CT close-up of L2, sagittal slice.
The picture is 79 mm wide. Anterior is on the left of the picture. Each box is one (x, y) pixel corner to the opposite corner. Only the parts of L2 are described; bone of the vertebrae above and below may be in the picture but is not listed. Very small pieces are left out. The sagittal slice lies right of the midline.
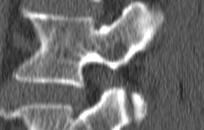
Position of the vertebral body of L2: box (13, 9) to (96, 89).
The right pedicle of L2 is at box (88, 25) to (112, 67).
The right superior articular process of L2 is at box (114, 1) to (162, 51).
Position of the right lamina and pars region of L2: box (109, 22) to (139, 69).
The right inferior articular process of L2 is at box (131, 91) to (147, 124).
- Of L2, the slice shows the vertebral body, the right pedicle, the right superior articular process, the right lamina and pars region and the right inferior articular process.